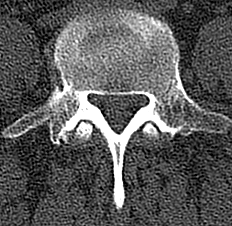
Lumbar spine CT, cropped around L4, 6 transverse slices.
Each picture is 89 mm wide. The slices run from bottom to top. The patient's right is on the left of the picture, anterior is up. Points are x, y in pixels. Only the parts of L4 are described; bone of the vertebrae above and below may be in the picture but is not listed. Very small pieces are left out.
Image 1, axial, parts of L4: right inferior articular process of L4 at (84, 130); left inferior articular process of L4 at (149, 130).
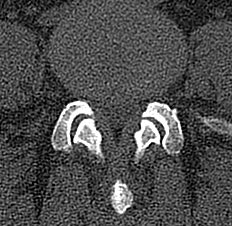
Image 2, axial, parts of L4: right lamina of L4 at (94, 145); left lamina of L4 at (142, 144); right inferior articular process of L4 at (86, 127); left inferior articular process of L4 at (148, 128); spinous process of L4 at (122, 198).
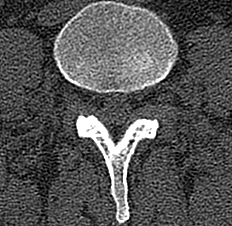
Image 3, axial, parts of L4: vertebral body of L4 at (108, 47); right lamina of L4 at (89, 126); left lamina of L4 at (145, 128); spinous process of L4 at (117, 168).
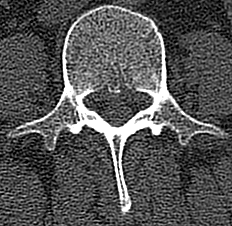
Image 4, axial, parts of L4: vertebral body of L4 at (112, 49); right pedicle of L4 at (68, 100); left pedicle of L4 at (162, 100); right transverse process of L4 at (38, 126); left transverse process of L4 at (191, 126); right lamina and pars region of L4 at (73, 121); left lamina and pars region of L4 at (156, 121); spinous process of L4 at (125, 202).
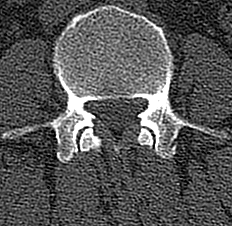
Image 5, axial, parts of L4: vertebral body of L4 at (109, 52); right pedicle of L4 at (73, 103); left pedicle of L4 at (160, 101); right transverse process of L4 at (15, 133); left transverse process of L4 at (180, 123); right superior articular process of L4 at (68, 130); left superior articular process of L4 at (165, 134); right lamina and pars region of L4 at (61, 117); left lamina and pars region of L4 at (170, 116).
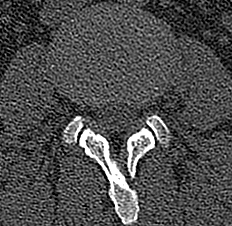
Image 6, axial, parts of L4: right superior articular process of L4 at (70, 134); left superior articular process of L4 at (158, 126).
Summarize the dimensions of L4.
Widths on image 4: right pedicle about 9 mm, left pedicle about 8 mm. The interpedicular distance on image 4 is about 25 mm. The bony canal measures about 12 mm from front to back in the midline. The vertebral body measures about 41 mm across at its waist and 34 mm from front to back.